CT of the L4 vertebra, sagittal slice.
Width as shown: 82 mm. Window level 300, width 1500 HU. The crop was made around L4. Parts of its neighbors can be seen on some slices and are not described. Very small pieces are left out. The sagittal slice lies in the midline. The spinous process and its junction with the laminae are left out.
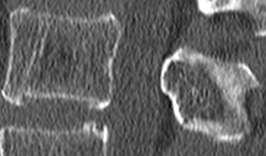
Findings: The slice cuts L4 through the vertebral body. Midline anteroposterior diameter of the bony canal: about 15 mm.